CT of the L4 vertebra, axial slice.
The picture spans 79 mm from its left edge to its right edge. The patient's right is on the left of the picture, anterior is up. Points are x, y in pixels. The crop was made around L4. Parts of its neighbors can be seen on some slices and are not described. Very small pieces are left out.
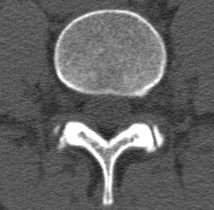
Vertebral body of L4: (117, 52).
Right lamina of L4: (75, 133).
Left lamina of L4: (136, 135).
The spinous process of L4 is at (107, 165).
The slice cuts L4 through the vertebral body, both laminae and the spinous process.